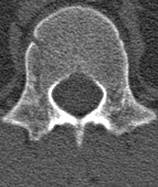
CT close-up of L1, three planes.
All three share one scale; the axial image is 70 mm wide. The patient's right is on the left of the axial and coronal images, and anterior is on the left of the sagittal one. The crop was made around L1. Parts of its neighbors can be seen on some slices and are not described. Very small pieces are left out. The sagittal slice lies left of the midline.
Image 1, axial, parts of L1: the vertebral body, both pedicles, both transverse processes, both superior articular processes, both laminae with the pars regions and the spinous process.
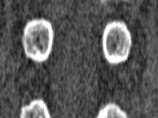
Image 2, coronal, parts of L1: both pedicles.
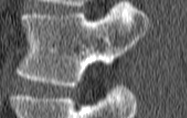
Image 3, sagittal, parts of L1: the vertebral body, the left pedicle, the left superior articular process and the left lamina and pars region.
On image 1 the right pedicle is about 13 mm wide and the left pedicle about 13 mm. The interpedicular distance on image 1 is about 21 mm. Midline anteroposterior diameter of the bony canal: about 17 mm.